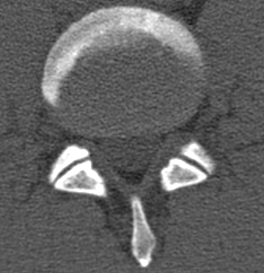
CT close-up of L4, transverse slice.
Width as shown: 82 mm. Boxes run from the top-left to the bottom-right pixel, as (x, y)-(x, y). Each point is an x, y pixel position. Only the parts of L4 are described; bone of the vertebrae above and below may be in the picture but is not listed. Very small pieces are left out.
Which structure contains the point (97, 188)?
The right lamina of L4.
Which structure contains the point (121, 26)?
The vertebral body of L4.
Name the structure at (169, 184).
The left lamina of L4.
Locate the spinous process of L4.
Box (130, 206)-(157, 268).
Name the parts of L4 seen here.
The vertebral body, both laminae, both inferior articular processes and the spinous process.